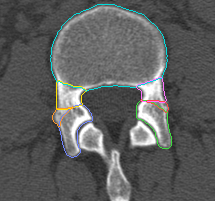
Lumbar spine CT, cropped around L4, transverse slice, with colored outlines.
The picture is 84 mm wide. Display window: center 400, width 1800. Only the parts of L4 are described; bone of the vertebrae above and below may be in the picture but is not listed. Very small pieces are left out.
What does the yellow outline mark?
The right pedicle of L4.
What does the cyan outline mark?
The vertebral body of L4.
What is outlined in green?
The left superior articular process of L4.
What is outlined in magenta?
The left pedicle of L4.
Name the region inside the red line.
The left lamina and pars region of L4.
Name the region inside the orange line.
The right lamina and pars region of L4.
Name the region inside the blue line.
The right superior articular process of L4.